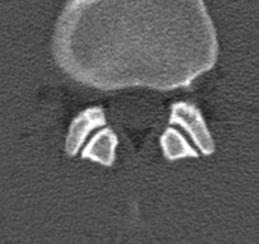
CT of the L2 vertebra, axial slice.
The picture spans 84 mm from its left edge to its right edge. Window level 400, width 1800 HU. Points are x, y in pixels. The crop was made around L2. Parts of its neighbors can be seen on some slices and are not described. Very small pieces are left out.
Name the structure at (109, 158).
The right lamina of L2.
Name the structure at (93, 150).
The right inferior articular process of L2.
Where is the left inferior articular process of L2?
(180, 148).
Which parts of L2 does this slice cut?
Both laminae and both inferior articular processes.